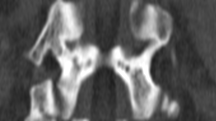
CT of the L4 vertebra, coronal slice.
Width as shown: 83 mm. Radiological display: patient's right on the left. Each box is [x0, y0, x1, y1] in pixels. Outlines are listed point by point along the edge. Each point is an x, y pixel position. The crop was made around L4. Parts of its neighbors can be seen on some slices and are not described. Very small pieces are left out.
The slice cuts L4 through both superior articular processes, both laminae with the pars regions and both inferior articular processes.
Right superior articular process of L4: box [44, 0, 83, 39].
Position of the left superior articular process of L4: box [134, 4, 173, 44].
The right lamina and pars region of L4 is at box [26, 27, 106, 95].
The left lamina and pars region of L4 is at outline 148,41 167,44 163,46 152,60 151,72 154,83 144,85 135,94 130,104 124,84 106,65 106,56 112,47 117,44 122,45 134,56 136,56 149,44.
Right inferior articular process of L4: box [57, 80, 78, 120].
Left inferior articular process of L4: box [130, 82, 162, 120].